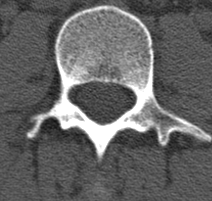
CT close-up of L3, transverse slice.
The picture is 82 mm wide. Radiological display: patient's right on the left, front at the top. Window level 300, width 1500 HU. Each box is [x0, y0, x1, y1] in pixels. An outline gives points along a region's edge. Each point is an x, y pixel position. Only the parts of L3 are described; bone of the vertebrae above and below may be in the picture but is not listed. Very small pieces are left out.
Parts of L3 on this slice: the vertebral body, both pedicles, the left transverse process and both laminae with the pars regions. Widths on this slice: right pedicle about 3 mm, left pedicle about 6 mm.
Vertebral body of L3: box [54, 4, 154, 87].
Right pedicle of L3: box [56, 77, 76, 105].
Position of the left pedicle of L3: box [128, 80, 165, 113].
Left transverse process of L3: outline 165,110 210,133 211,141 204,142 186,133 171,132 163,113.
Right lamina and pars region of L3: outline 55,104 77,105 90,118 102,124 99,150 96,151 93,144 81,130 77,128 72,128 67,131 61,130 55,118 50,118 45,121 35,139 27,138 26,134 32,124 33,117.
Position of the left lamina and pars region of L3: box [99, 108, 172, 152].